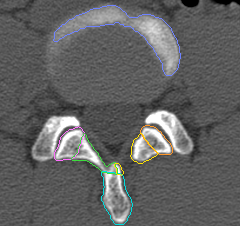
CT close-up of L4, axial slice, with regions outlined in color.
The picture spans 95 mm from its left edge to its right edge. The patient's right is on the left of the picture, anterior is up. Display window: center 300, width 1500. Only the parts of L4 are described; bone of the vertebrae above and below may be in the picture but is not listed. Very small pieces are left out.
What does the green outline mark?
The right lamina of L4.
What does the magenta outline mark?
The right inferior articular process of L4.
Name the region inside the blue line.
The vertebral body of L4.
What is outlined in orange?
The left inferior articular process of L4.
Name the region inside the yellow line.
The left lamina of L4.
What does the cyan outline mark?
The spinous process of L4.